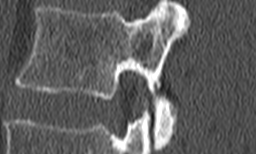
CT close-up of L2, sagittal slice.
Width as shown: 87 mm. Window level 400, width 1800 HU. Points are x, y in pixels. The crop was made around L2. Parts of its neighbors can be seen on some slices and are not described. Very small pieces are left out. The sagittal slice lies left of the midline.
Of L2, the slice shows the vertebral body, the left pedicle, the left superior articular process, the left lamina and pars region and the left inferior articular process.
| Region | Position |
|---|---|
| vertebral body of L2 | (73, 52) |
| left pedicle of L2 | (132, 49) |
| left superior articular process of L2 | (173, 24) |
| left lamina and pars region of L2 | (154, 52) |
| left inferior articular process of L2 | (165, 115) |